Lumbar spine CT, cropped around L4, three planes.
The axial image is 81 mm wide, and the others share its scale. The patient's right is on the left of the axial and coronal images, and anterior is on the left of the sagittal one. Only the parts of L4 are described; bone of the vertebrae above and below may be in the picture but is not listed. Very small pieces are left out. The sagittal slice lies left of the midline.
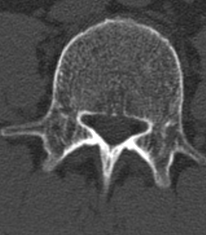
Image 1, axial, parts of L4: the vertebral body, both pedicles, both transverse processes, both superior articular processes, both laminae with the pars regions and the spinous process.
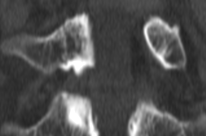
Image 2, coronal, parts of L4: the left pedicle, the right transverse process, the right superior articular process and the right lamina and pars region.
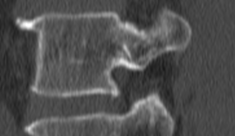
Image 3, sagittal, parts of L4: the vertebral body, the left pedicle, the left superior articular process and the left lamina and pars region.
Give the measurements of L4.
Summary: Width of the left pedicle on image 1: about 15 mm. The bony canal measures about 10 mm from front to back in the midline.